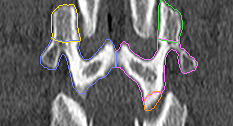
Lumbar spine CT, cropped around L4, coronal slice, with regions outlined in color.
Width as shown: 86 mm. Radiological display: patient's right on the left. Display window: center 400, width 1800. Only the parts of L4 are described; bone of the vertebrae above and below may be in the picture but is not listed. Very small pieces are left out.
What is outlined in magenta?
The left lamina and pars region of L4.
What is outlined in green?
The left superior articular process of L4.
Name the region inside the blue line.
The right lamina and pars region of L4.
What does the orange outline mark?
The left inferior articular process of L4.
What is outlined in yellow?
The right superior articular process of L4.